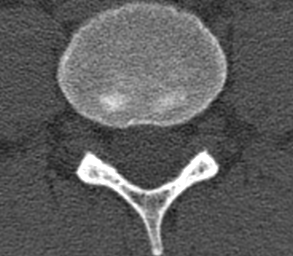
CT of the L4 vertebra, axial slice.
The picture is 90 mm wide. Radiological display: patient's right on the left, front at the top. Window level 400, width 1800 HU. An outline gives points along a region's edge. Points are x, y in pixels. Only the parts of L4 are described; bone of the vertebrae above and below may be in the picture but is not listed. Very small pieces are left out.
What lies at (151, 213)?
The spinous process of L4.
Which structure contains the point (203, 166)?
The left lamina of L4.
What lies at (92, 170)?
The right lamina of L4.
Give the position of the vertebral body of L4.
Outline 133,0 195,11 226,50 226,89 189,124 102,127 76,116 56,87 56,61 80,21.
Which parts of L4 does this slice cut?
The vertebral body, both laminae and the spinous process.